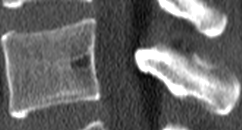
Lumbar spine CT, cropped around L4, sagittal slice.
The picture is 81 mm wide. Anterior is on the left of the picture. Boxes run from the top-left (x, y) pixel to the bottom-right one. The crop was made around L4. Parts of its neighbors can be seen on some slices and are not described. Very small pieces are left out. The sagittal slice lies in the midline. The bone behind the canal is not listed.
Vertebral body of L4: box (0, 16) to (101, 120).
- Parts of L4 on this slice: the vertebral body.